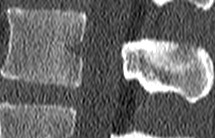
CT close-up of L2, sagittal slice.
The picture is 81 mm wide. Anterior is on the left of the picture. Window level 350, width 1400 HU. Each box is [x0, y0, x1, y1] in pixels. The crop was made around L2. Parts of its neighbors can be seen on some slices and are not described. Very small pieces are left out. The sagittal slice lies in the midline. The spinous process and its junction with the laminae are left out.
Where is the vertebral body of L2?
Box [0, 7, 89, 90].
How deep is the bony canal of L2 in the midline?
The bony canal measures about 15 mm from front to back in the midline.